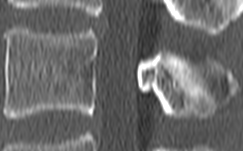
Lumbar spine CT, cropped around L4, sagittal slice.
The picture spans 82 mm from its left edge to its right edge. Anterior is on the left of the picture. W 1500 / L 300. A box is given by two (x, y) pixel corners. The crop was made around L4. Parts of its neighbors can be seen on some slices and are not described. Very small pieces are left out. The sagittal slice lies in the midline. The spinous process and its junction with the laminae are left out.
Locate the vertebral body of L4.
Box (2, 25)-(99, 118).
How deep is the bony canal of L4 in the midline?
Midline anteroposterior diameter of the bony canal: about 13 mm.